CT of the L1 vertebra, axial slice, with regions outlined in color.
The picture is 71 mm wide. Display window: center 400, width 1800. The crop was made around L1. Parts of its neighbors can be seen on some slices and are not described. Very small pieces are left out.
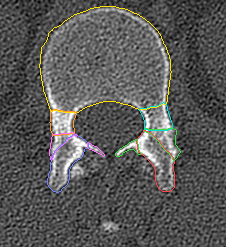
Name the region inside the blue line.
The right superior articular process of L1.
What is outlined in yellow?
The vertebral body of L1.
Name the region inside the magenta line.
The right lamina and pars region of L1.
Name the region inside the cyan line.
The left pedicle of L1.
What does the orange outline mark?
The right pedicle of L1.
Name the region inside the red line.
The left superior articular process of L1.
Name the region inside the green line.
The left lamina and pars region of L1.